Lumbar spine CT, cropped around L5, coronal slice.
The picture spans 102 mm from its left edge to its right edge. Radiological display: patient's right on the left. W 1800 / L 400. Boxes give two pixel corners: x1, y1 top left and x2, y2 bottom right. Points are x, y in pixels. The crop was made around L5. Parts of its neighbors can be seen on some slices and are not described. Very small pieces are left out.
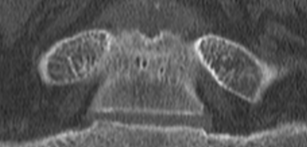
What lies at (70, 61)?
The right pedicle of L5.
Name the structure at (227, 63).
The left pedicle of L5.
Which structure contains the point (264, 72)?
The left transverse process of L5.
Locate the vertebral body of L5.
Box x1=86 y1=27 x2=210 y2=117.